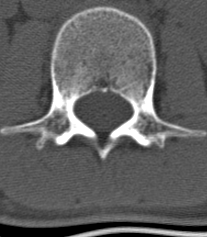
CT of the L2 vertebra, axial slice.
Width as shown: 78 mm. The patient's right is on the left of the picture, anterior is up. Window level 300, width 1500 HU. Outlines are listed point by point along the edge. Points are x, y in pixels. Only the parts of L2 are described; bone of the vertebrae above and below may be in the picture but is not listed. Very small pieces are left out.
{"vertebral body of L2": "outline (97, 5) (124, 9) (152, 31) (159, 64) (155, 98) (51, 97) (55, 33) (77, 10)", "right pedicle of L2": "outline (52, 96) (75, 100) (74, 111) (77, 118) (43, 117) (49, 108)", "left pedicle of L2": "outline (151, 96) (161, 120) (130, 120) (132, 108) (128, 101)", "right transverse process of L2": "outline (37, 120) (35, 133) (13, 135) (2, 135) (0, 133) (0, 128) (3, 126)", "left transverse process of L2": "outline (166, 122) (203, 129) (206, 131) (206, 136) (203, 138) (169, 137)", "right lamina and pars region of L2": "outline (42, 117) (65, 119) (78, 117) (95, 130) (97, 139) (74, 136) (66, 145) (55, 146) (52, 142) (49, 142) (43, 149) (37, 149) (36, 142) (39, 137) (35, 131) (37, 120)", "left lamina and pars region of L2": "outline (129, 119) (134, 121) (162, 119) (166, 121) (169, 138) (165, 142) (165, 146) (163, 148) (157, 146) (142, 147) (127, 136) (120, 138) (114, 146) (107, 146) (110, 132)", "spinous process of L2": "outline (106, 146) (113, 146) (113, 149) (108, 157) (105, 160) (101, 160) (99, 158) (98, 149) (102, 149)"}
Parts of L2 on this slice: the vertebral body, both pedicles, both transverse processes, both laminae with the pars regions and the spinous process.